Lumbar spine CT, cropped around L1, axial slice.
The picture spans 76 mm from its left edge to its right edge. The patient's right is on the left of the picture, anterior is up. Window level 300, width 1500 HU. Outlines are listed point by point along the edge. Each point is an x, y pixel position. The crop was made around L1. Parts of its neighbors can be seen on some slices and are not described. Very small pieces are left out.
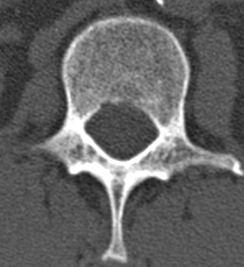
Findings: The slice cuts L1 through the vertebral body, both pedicles, the left transverse process, both laminae with the pars regions and the spinous process. The interpedicular distance on this slice is about 21 mm.
Vertebral body of L1: outline 128,14 156,20 178,37 191,68 184,117 151,120 127,106 106,105 91,119 67,111 61,62 71,41 97,20.
Position of the right pedicle of L1: outline 67,111 90,118 86,128 93,139 75,141 51,139 61,127.
Left pedicle of L1: outline 180,117 185,118 187,134 195,146 151,146 157,135 152,120.
The left transverse process of L1 is at outline 199,148 215,153 232,154 240,161 243,175 238,176 227,170 205,167 200,160.
The right lamina and pars region of L1 is at outline 50,139 94,139 111,156 120,159 118,186 104,186 85,172 70,176 62,162 42,150 41,144.
The left lamina and pars region of L1 is at outline 150,144 196,146 203,166 175,173 167,182 147,178 135,186 118,186 120,159 128,159.
Spinous process of L1: outline 105,186 134,186 127,201 123,220 126,262 103,260 111,239 111,217.